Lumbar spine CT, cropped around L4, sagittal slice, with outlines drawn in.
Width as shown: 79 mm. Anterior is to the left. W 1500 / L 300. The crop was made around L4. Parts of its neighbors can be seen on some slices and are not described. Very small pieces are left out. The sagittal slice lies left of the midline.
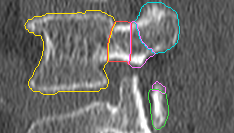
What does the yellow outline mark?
The vertebral body of L4.
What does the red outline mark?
The left pedicle of L4.
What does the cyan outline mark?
The left superior articular process of L4.
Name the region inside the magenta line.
The left lamina and pars region of L4.
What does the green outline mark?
The left inferior articular process of L4.